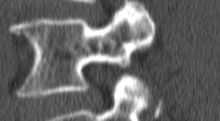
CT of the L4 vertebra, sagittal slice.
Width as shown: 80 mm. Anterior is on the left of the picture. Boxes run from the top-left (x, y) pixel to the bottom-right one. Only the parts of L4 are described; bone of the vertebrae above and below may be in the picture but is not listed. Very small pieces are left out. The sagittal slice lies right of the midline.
- Of L4, the slice shows the vertebral body, the right pedicle, the right superior articular process and the right lamina and pars region.
Vertebral body of L4: box (9, 18) to (92, 97).
The right pedicle of L4 is at box (83, 26) to (109, 64).
The right superior articular process of L4 is at box (107, 0) to (156, 49).
Position of the right lamina and pars region of L4: box (109, 31) to (137, 67).